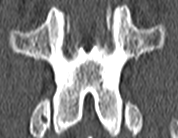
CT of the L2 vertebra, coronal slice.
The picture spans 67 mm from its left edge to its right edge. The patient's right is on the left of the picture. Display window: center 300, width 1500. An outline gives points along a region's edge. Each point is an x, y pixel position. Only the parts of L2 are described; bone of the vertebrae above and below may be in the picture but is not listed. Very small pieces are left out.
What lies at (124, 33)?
The left superior articular process of L2.
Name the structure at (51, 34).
The right superior articular process of L2.
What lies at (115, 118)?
The left inferior articular process of L2.
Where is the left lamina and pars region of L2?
Outline 96,42 109,49 114,44 140,54 128,60 122,70 121,96 111,103 106,127 95,113 90,93 90,50.